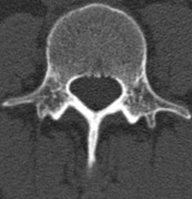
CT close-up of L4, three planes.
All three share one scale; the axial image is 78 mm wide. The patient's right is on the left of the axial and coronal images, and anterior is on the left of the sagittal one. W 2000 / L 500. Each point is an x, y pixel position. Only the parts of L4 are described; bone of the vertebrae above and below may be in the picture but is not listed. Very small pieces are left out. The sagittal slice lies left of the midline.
Image 1, axial, parts of L4: vertebral body of L4 at (97, 40); right pedicle of L4 at (53, 84); left pedicle of L4 at (137, 87); right transverse process of L4 at (31, 98); left transverse process of L4 at (160, 104); right lamina and pars region of L4 at (54, 106); left lamina and pars region of L4 at (133, 111); spinous process of L4 at (91, 142).
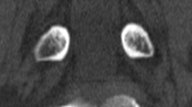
Image 2, coronal, parts of L4: right pedicle of L4 at (53, 45); left pedicle of L4 at (135, 41).
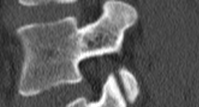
Image 3, sagittal, parts of L4: vertebral body of L4 at (49, 60); left pedicle of L4 at (87, 43); left superior articular process of L4 at (118, 16); left lamina and pars region of L4 at (110, 42); left inferior articular process of L4 at (130, 83).
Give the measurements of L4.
- On image 1 the right pedicle is about 12 mm wide and the left pedicle about 12 mm.
- On image 1 the pedicles lie about 20 mm apart.